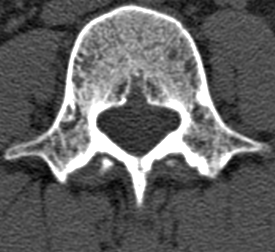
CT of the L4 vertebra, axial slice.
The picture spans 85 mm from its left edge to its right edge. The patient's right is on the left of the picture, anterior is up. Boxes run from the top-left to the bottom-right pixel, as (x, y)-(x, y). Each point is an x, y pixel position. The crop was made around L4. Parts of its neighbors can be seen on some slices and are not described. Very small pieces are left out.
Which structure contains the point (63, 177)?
The right superior articular process of L4.
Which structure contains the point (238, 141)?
The left transverse process of L4.
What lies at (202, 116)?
The left pedicle of L4.
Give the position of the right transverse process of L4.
Box (3, 137)-(48, 163).
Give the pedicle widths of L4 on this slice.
On this slice the right pedicle is about 12 mm wide and the left pedicle about 11 mm.